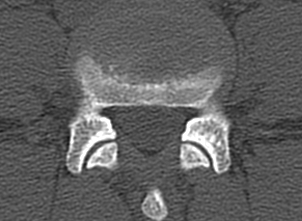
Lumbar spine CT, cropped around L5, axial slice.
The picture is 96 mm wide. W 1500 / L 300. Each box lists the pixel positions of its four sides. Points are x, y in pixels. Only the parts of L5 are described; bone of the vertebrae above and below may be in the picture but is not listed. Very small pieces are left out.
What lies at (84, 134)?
The right superior articular process of L5.
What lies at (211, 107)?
The left pedicle of L5.
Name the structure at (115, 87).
The vertebral body of L5.
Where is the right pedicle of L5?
Box left=73, top=93, right=102, bottom=117.